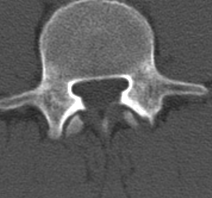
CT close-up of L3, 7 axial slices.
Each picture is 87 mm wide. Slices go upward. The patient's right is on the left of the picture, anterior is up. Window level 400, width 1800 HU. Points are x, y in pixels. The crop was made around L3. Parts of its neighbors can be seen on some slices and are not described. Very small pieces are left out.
Image 1, axial, parts of L3: right inferior articular process of L3 at (75, 125); left inferior articular process of L3 at (129, 118).
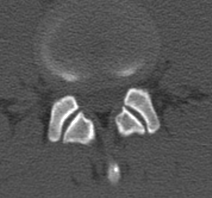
Image 2, axial, parts of L3: right lamina of L3 at (87, 135); left lamina of L3 at (120, 122); right inferior articular process of L3 at (74, 128); left inferior articular process of L3 at (136, 125); spinous process of L3 at (113, 171).
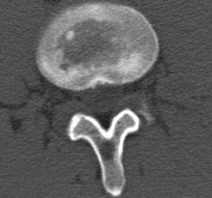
Image 3, axial, parts of L3: vertebral body of L3 at (136, 47); right lamina of L3 at (81, 126); left lamina of L3 at (126, 121); spinous process of L3 at (113, 178).
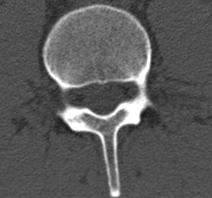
Image 4, axial, parts of L3: vertebral body of L3 at (97, 44); left pedicle of L3 at (142, 93); right lamina of L3 at (83, 119); left lamina and pars region of L3 at (126, 113); spinous process of L3 at (109, 147).
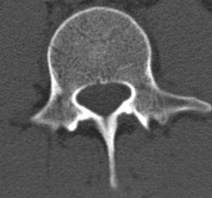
Image 5, axial, parts of L3: vertebral body of L3 at (95, 45); right pedicle of L3 at (60, 95); left pedicle of L3 at (147, 88); right transverse process of L3 at (35, 118); left transverse process of L3 at (178, 103); right lamina and pars region of L3 at (53, 118); left lamina and pars region of L3 at (158, 109); spinous process of L3 at (109, 140).
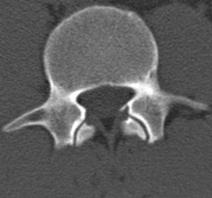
Image 6, axial, parts of L3: vertebral body of L3 at (99, 45); right pedicle of L3 at (58, 96); left pedicle of L3 at (149, 88); right transverse process of L3 at (33, 117); left transverse process of L3 at (172, 99); right superior articular process of L3 at (69, 120); left superior articular process of L3 at (136, 108); right lamina and pars region of L3 at (52, 113); left lamina and pars region of L3 at (161, 105).
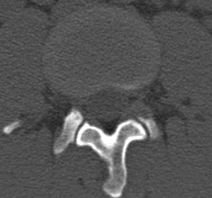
Image 7, axial, parts of L3: right transverse process of L3 at (9, 128); right superior articular process of L3 at (71, 122); left superior articular process of L3 at (154, 132).
Summary: On image 5 the right pedicle is about 11 mm wide and the left pedicle about 12 mm. The interpedicular distance on image 5 is about 21 mm. Midline anteroposterior diameter of the bony canal: about 12 mm. The vertebral body measures about 44 mm across at its waist and 32 mm from front to back.